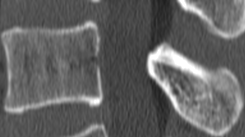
CT close-up of L4, sagittal slice.
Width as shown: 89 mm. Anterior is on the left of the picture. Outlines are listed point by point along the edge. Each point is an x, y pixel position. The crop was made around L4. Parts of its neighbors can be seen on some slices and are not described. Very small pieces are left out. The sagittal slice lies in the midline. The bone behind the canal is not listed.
- Of L4, the slice shows the vertebral body.
- The body is about 32 mm high at the front, 28 mm centrally and 31 mm at the back.
- The bony canal measures about 17 mm from front to back in the midline.
Position of the vertebral body of L4: outline 85,21 95,21 101,29 99,64 105,103 59,103 24,114 4,112 7,78 1,32 11,26 64,29.